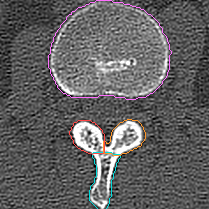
Lumbar spine CT, cropped around L2, transverse slice, with colored outlines.
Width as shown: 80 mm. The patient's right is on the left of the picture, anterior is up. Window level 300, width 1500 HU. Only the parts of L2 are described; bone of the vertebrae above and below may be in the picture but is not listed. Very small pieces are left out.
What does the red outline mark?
The right lamina of L2.
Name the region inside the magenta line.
The vertebral body of L2.
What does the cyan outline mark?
The spinous process of L2.
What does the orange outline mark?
The left lamina of L2.